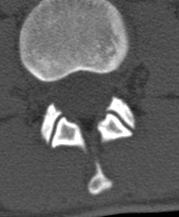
CT close-up of L2, transverse slice.
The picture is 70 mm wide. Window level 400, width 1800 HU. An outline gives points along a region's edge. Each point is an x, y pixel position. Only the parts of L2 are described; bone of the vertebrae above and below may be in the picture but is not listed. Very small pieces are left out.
Findings: Of L2, the slice shows both laminae, both inferior articular processes and the spinous process.
Right lamina of L2: outline 70,121 76,122 81,128 85,140 84,149 65,146 70,130.
Position of the left lamina of L2: outline 107,114 107,120 120,139 106,142 101,140 96,126.
Right inferior articular process of L2: outline 61,117 66,117 70,121 69,135 65,146 53,149 51,139.
Position of the left inferior articular process of L2: outline 107,113 116,115 134,135 126,138 120,137 107,121.
Position of the spinous process of L2: outline 96,165 100,165 102,171 110,180 111,187 98,195 91,195 88,192 88,183 96,172.